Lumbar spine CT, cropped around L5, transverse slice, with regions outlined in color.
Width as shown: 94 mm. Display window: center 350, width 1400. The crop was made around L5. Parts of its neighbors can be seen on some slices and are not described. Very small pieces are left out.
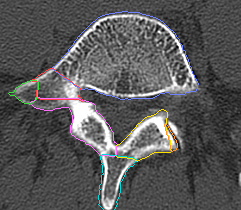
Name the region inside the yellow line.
The left lamina of L5.
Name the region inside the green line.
The right transverse process of L5.
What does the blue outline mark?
The vertebral body of L5.
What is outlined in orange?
The left inferior articular process of L5.
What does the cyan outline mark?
The spinous process of L5.
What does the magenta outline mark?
The right lamina and pars region of L5.
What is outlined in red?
The right pedicle of L5.